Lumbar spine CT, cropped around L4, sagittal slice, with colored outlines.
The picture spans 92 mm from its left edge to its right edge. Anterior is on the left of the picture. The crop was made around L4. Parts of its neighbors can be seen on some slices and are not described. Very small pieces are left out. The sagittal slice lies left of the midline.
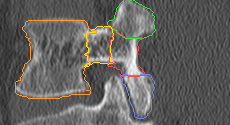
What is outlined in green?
The left superior articular process of L4.
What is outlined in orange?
The vertebral body of L4.
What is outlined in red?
The left lamina and pars region of L4.
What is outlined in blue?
The left inferior articular process of L4.
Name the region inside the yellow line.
The left pedicle of L4.